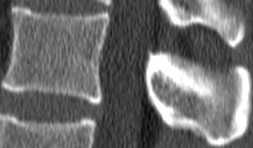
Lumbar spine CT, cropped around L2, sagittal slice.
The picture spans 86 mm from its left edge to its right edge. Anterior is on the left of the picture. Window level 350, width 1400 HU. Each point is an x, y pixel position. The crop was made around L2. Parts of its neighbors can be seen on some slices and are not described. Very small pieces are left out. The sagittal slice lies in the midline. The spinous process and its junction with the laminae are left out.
Findings: The slice cuts L2 through the vertebral body. Body height: about 30 mm anterior, 27 mm central, 31 mm posterior.
The vertebral body of L2 is at (50, 53).